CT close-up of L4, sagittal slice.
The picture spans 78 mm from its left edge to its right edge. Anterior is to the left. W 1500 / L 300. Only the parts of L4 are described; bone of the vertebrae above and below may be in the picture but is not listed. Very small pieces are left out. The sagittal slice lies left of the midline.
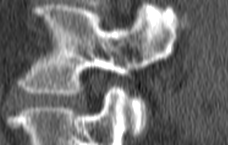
Parts of L4 on this slice: the vertebral body, the left pedicle, the left superior articular process, the left lamina and pars region and the left inferior articular process.